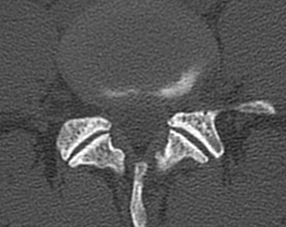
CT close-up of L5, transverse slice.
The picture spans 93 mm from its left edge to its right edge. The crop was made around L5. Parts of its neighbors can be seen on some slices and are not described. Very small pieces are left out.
The slice cuts L5 through the vertebral body, the left transverse process and both superior articular processes.